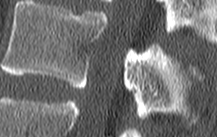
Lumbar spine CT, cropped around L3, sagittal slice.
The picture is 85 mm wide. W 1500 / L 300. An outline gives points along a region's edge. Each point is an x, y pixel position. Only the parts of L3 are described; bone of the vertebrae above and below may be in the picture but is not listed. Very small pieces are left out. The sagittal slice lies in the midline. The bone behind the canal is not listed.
The slice cuts L3 through the vertebral body. Midline anteroposterior diameter of the bony canal: about 12 mm.
The vertebral body of L3 is at outline (18, 0) (35, 0) (75, 14) (87, 10) (108, 14) (109, 25) (94, 46) (85, 90) (52, 77) (2, 71) (0, 66).